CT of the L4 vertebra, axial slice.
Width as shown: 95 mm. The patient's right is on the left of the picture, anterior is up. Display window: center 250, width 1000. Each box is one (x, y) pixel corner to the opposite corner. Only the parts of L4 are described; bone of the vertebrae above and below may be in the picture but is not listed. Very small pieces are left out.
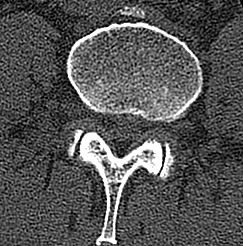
Findings: Parts of L4 on this slice: the vertebral body, both laminae, both inferior articular processes and the spinous process.
Position of the vertebral body of L4: box (65, 21) to (204, 122).
Right lamina of L4: box (82, 132) to (120, 183).
Position of the left lamina of L4: box (117, 140) to (161, 184).
The right inferior articular process of L4 is at box (78, 139) to (87, 159).
Left inferior articular process of L4: box (154, 146) to (164, 174).
The spinous process of L4 is at box (96, 182) to (125, 245).